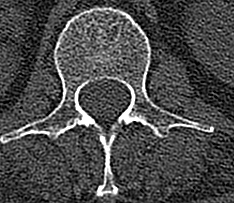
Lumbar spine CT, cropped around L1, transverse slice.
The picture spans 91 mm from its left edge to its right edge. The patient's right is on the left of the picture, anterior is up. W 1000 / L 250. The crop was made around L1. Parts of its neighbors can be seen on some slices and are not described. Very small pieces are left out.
Of L1, the slice shows the vertebral body, both pedicles, both transverse processes, both laminae with the pars regions and the spinous process. Widths on this slice: right pedicle about 6 mm, left pedicle about 6 mm. The interpedicular distance on this slice is about 20 mm.